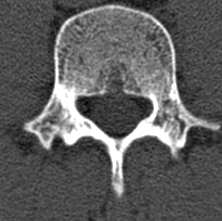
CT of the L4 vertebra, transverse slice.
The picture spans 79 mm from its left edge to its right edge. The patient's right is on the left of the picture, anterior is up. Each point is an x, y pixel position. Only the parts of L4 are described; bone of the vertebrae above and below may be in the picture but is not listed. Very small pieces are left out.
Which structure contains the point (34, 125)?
The right transverse process of L4.
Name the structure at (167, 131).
The left lamina and pars region of L4.
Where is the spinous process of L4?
(117, 177).
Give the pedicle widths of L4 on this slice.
Widths on this slice: right pedicle about 10 mm, left pedicle about 11 mm.